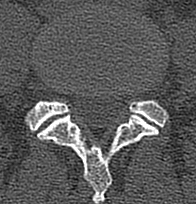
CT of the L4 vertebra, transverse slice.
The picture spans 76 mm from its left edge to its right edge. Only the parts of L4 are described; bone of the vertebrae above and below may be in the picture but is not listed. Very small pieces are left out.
Parts of L4 on this slice: both laminae, both inferior articular processes and the spinous process.